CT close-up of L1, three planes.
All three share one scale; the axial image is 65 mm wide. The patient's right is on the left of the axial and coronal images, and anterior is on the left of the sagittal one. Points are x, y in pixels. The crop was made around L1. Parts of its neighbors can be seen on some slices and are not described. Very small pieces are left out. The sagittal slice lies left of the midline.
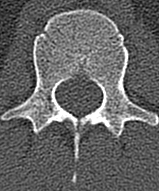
Image 1, axial, parts of L1: vertebral body of L1 at (85, 42); right pedicle of L1 at (42, 93); left pedicle of L1 at (117, 94); right transverse process of L1 at (20, 111); left transverse process of L1 at (140, 114); left superior articular process of L1 at (116, 131); right lamina and pars region of L1 at (40, 113); left lamina and pars region of L1 at (108, 114); spinous process of L1 at (77, 136).
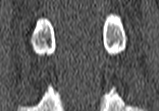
Image 2, coronal, parts of L1: right pedicle of L1 at (43, 41); left pedicle of L1 at (114, 36).
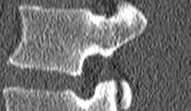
Image 3, sagittal, parts of L1: vertebral body of L1 at (54, 40); left pedicle of L1 at (94, 45); left superior articular process of L1 at (130, 22); left lamina and pars region of L1 at (112, 40); left inferior articular process of L1 at (126, 94).
Widths on image 1: right pedicle about 8 mm, left pedicle about 9 mm. On image 1 the pedicles lie about 19 mm apart. Midline anteroposterior diameter of the bony canal: about 17 mm.